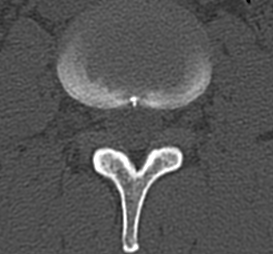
CT of the L3 vertebra, axial slice.
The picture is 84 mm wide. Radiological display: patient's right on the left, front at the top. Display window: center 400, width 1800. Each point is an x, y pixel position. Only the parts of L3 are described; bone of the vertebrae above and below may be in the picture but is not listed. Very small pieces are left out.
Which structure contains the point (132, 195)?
The spinous process of L3.
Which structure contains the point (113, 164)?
The right lamina of L3.
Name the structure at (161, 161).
The left lamina of L3.
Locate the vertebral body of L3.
(72, 74).
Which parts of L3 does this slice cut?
The vertebral body, both laminae and the spinous process.